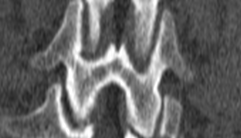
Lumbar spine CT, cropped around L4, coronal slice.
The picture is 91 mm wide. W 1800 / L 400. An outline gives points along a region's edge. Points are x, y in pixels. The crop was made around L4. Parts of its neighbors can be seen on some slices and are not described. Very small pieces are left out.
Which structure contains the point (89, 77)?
The right lamina and pars region of L4.
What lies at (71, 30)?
The right superior articular process of L4.
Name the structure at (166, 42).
The left superior articular process of L4.
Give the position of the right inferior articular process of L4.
Outline (65, 82) (72, 84) (85, 100) (90, 117) (84, 124) (76, 124) (73, 119) (65, 94).
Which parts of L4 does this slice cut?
Both superior articular processes, both laminae with the pars regions and both inferior articular processes.